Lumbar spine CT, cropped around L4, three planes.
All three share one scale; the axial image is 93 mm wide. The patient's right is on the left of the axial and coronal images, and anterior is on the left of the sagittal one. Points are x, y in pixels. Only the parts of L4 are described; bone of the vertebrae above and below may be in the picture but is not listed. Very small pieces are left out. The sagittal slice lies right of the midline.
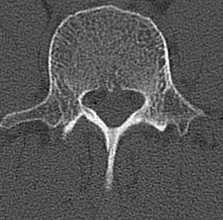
Image 1, axial, parts of L4: vertebral body of L4 at (106, 47); right pedicle of L4 at (57, 97); left pedicle of L4 at (166, 94); right transverse process of L4 at (38, 112); left transverse process of L4 at (186, 108); right lamina and pars region of L4 at (67, 116); left lamina and pars region of L4 at (159, 117); spinous process of L4 at (111, 148).
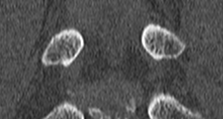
Image 2, coronal, parts of L4: right pedicle of L4 at (63, 50); left pedicle of L4 at (159, 43).
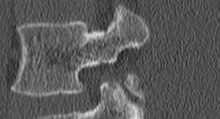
Image 3, sagittal, parts of L4: vertebral body of L4 at (53, 53); right pedicle of L4 at (99, 43); right superior articular process of L4 at (126, 25); right lamina and pars region of L4 at (116, 46); right inferior articular process of L4 at (133, 83).
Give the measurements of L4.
- Widths on image 1: right pedicle about 15 mm, left pedicle about 14 mm.
- On image 1 the pedicles lie about 25 mm apart.